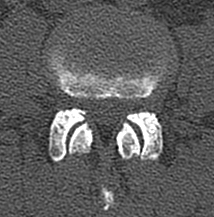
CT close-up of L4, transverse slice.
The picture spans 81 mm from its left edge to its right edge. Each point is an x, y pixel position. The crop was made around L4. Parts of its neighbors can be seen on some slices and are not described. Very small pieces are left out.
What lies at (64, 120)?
The right superior articular process of L4.
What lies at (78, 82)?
The vertebral body of L4.
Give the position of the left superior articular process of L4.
(152, 134).